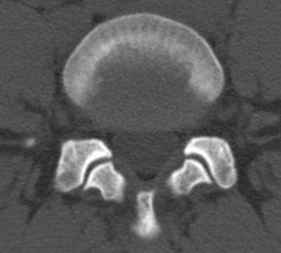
CT of the L4 vertebra, axial slice.
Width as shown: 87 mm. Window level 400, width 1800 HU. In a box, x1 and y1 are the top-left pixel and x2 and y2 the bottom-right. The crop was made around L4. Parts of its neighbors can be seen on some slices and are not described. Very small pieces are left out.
- Parts of L4 on this slice: the vertebral body, both laminae, both inferior articular processes and the spinous process.
Vertebral body of L4: box x1=61 y1=12 x2=226 y2=111.
Position of the right lamina of L4: box x1=98 y1=168 x2=127 y2=204.
The left lamina of L4 is at box x1=165 y1=165 x2=198 y2=198.
Right inferior articular process of L4: box x1=83 y1=159 x2=114 y2=190.
Left inferior articular process of L4: box x1=182 y1=158 x2=213 y2=185.
The spinous process of L4 is at box x1=131 y1=191 x2=163 y2=239.